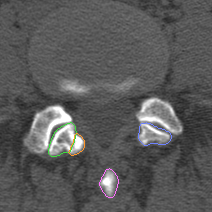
Lumbar spine CT, cropped around L4, axial slice, with outlines drawn in.
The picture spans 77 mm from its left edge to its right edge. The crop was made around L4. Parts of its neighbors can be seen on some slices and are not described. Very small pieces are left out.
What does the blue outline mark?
The left inferior articular process of L4.
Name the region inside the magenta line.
The spinous process of L4.
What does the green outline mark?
The right inferior articular process of L4.
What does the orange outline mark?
The right lamina of L4.